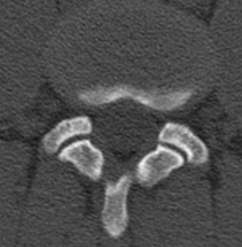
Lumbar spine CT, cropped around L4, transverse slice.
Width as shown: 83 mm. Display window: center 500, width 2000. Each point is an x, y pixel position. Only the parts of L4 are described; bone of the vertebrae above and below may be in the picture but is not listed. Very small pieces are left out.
Right lamina of L4: (92, 167).
Position of the left lamina of L4: (149, 173).
Right inferior articular process of L4: (75, 152).
Left inferior articular process of L4: (170, 159).
Spinous process of L4: (115, 217).
Findings: Of L4, the slice shows both laminae, both inferior articular processes and the spinous process.